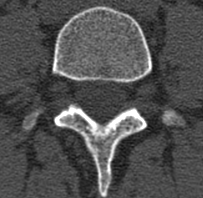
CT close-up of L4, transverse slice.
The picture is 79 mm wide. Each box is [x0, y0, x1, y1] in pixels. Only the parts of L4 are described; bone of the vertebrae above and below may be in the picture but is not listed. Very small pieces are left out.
Of L4, the slice shows the vertebral body, both laminae and the spinous process.
The vertebral body of L4 is at box [52, 5, 154, 84].
The right lamina of L4 is at box [53, 104, 102, 153].
Position of the left lamina of L4: box [102, 108, 148, 151].
The spinous process of L4 is at box [91, 149, 115, 197].